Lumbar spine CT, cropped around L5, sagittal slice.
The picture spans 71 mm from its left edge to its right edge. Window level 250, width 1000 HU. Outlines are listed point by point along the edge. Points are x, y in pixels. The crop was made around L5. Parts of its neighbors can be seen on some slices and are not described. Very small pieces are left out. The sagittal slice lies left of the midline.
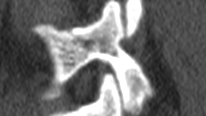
The slice cuts L5 through the vertebral body, the left pedicle, the left superior articular process, the left lamina and pars region and the left inferior articular process.
The vertebral body of L5 is at outline 41,24 71,31 72,67 77,73 68,78 63,96 45,101 42,93 50,81 52,65 46,45 31,29.
Left pedicle of L5: outline 94,21 98,22 98,27 101,29 98,48 95,52 98,60 93,60 75,72 72,68 73,41 71,32 62,28 83,28.
Left superior articular process of L5: outline 107,0 117,0 123,5 121,16 124,34 111,34 107,28 102,28 95,21 100,18 103,5.
Left lamina and pars region of L5: outline 98,25 108,28 112,34 124,34 121,43 123,49 139,60 139,65 151,80 150,85 155,93 152,97 144,98 134,83 115,77 108,63 97,61 95,51 101,34.
Left inferior articular process of L5: outline 116,76 135,83 142,92 145,98 140,114 130,115 125,112.